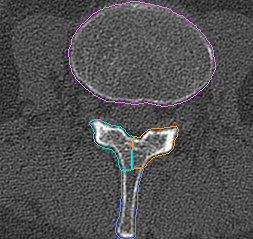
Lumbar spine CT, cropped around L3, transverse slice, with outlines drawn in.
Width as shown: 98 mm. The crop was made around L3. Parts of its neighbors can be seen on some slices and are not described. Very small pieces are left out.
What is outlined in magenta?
The vertebral body of L3.
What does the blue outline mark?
The spinous process of L3.
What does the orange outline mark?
The left lamina of L3.
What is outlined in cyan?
The right lamina of L3.